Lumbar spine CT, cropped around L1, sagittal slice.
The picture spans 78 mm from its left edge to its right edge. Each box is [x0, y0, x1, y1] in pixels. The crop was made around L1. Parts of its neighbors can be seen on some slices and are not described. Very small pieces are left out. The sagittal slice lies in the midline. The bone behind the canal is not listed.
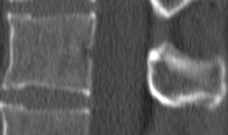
Findings: Parts of L1 on this slice: the vertebral body. Body height: about 28 mm anterior, 25 mm central, 30 mm posterior.
Position of the vertebral body of L1: box [1, 6, 98, 98].